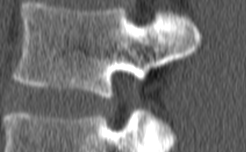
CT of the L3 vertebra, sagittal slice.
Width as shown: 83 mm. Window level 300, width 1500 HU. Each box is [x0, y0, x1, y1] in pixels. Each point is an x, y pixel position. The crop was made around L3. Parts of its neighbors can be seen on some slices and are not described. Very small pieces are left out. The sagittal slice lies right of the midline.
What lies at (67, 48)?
The vertebral body of L3.
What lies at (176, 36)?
The right superior articular process of L3.
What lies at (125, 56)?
The right pedicle of L3.
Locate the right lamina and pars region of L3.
Box [133, 25, 169, 79].